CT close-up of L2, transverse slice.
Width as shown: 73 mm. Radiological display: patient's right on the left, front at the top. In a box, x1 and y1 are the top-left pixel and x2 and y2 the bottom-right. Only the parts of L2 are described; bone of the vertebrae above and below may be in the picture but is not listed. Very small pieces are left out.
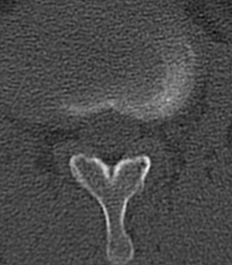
Findings: Of L2, the slice shows the vertebral body, both laminae and the spinous process.
The vertebral body of L2 is at box x1=34 y1=15 x2=203 y2=123.
Position of the right lamina of L2: box x1=69 y1=150 x2=115 y2=189.
Position of the left lamina of L2: box x1=114 y1=154 x2=153 y2=189.
Position of the spinous process of L2: box x1=87 y1=185 x2=143 y2=264.